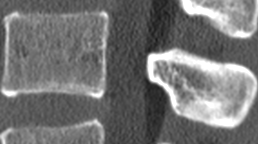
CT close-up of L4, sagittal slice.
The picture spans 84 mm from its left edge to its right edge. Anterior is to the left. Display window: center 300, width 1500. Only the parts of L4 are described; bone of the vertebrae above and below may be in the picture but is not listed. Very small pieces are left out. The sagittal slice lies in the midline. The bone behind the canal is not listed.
Findings: Parts of L4 on this slice: the vertebral body. The body is about 28 mm high at the front, 26 mm centrally and 29 mm at the back. The bony canal measures about 12 mm from front to back in the midline.